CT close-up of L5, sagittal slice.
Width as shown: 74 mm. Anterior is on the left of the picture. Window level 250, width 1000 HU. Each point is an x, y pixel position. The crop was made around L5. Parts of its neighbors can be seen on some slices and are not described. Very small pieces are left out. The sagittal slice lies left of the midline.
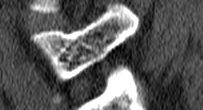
Position of the vertebral body of L5: (53, 45).
The left pedicle of L5 is at (82, 44).
Position of the left superior articular process of L5: (118, 20).
Position of the left lamina and pars region of L5: (105, 43).
Findings: Of L5, the slice shows the vertebral body, the left pedicle, the left superior articular process and the left lamina and pars region.